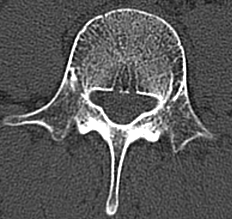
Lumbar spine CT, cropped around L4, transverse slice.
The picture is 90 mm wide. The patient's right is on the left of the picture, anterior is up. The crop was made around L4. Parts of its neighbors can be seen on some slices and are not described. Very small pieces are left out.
Findings: Parts of L4 on this slice: the vertebral body, both pedicles, both transverse processes, both laminae with the pars regions and the spinous process. On this slice the right pedicle is about 13 mm wide and the left pedicle about 13 mm. The interpedicular distance on this slice is about 27 mm.